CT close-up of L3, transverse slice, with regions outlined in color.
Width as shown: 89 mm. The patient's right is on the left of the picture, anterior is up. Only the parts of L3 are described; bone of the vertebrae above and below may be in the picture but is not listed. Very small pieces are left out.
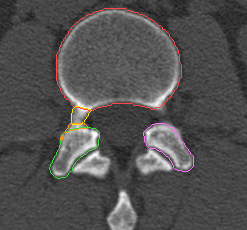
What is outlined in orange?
The right lamina and pars region of L3.
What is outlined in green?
The right superior articular process of L3.
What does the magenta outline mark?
The left superior articular process of L3.
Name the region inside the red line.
The vertebral body of L3.
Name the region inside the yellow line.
The right pedicle of L3.